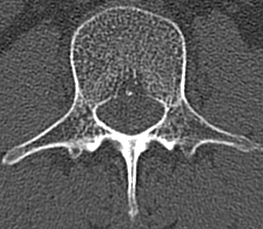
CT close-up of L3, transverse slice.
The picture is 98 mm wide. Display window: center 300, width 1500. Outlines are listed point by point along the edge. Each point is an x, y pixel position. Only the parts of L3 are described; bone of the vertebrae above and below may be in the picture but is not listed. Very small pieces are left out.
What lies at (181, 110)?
The left pedicle of L3.
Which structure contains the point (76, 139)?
The right lamina and pars region of L3.
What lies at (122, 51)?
The vertebral body of L3.
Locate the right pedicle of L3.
Outline (73, 103) (99, 108) (98, 115) (102, 122) (65, 125) (62, 117).
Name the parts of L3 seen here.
The vertebral body, both pedicles, both transverse processes, both laminae with the pars regions and the spinous process.
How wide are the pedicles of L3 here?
On this slice the right pedicle is about 10 mm wide and the left pedicle about 10 mm.